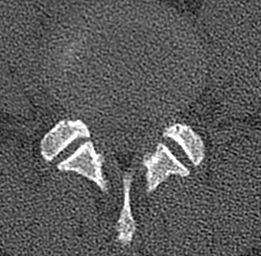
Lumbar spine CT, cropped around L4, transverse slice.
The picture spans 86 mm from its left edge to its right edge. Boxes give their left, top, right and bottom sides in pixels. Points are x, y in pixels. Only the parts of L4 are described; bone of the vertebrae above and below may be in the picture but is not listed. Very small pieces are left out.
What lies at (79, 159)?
The right inferior articular process of L4.
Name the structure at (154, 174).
The left lamina of L4.
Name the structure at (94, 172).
The right lamina of L4.
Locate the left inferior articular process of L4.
Box left=155, top=142, right=190, bottom=177.
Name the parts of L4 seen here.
Both laminae, both inferior articular processes and the spinous process.